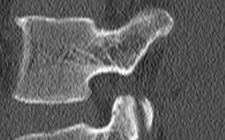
CT of the L4 vertebra, sagittal slice.
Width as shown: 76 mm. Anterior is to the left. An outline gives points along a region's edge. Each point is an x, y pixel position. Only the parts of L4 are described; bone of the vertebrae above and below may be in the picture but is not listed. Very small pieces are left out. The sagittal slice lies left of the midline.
The vertebral body of L4 is at outline 22,16 89,16 97,23 91,48 96,75 87,99 47,106 13,98 24,48 14,18.
The left pedicle of L4 is at outline 98,28 123,32 119,41 117,73 96,75 94,72 91,47.
The left superior articular process of L4 is at outline 150,7 168,9 174,25 165,40 153,42 147,48 129,41 122,29 137,12.
Position of the left lamina and pars region of L4: outline 121,29 130,41 148,48 132,75 117,74 119,41 123,35.
The left inferior articular process of L4 is at outline 142,99 149,99 154,110 153,124 149,130 144,125.
Of L4, the slice shows the vertebral body, the left pedicle, the left superior articular process, the left lamina and pars region and the left inferior articular process.